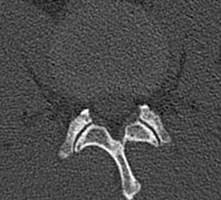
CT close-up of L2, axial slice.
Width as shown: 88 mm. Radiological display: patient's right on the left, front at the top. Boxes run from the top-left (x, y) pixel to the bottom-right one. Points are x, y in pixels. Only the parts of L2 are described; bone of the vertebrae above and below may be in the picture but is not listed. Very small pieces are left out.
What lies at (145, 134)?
The left inferior articular process of L2.
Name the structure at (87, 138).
The right inferior articular process of L2.
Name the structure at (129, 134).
The left lamina of L2.
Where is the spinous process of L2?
Box (112, 156) to (141, 199).